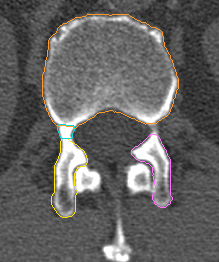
Lumbar spine CT, cropped around L1, axial slice, with colored outlines.
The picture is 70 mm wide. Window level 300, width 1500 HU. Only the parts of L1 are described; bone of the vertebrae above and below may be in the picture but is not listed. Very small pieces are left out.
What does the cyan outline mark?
The right pedicle of L1.
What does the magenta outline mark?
The left superior articular process of L1.
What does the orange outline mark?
The vertebral body of L1.
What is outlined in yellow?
The right superior articular process of L1.